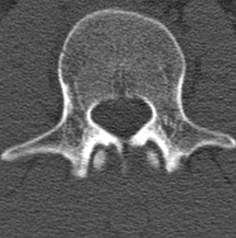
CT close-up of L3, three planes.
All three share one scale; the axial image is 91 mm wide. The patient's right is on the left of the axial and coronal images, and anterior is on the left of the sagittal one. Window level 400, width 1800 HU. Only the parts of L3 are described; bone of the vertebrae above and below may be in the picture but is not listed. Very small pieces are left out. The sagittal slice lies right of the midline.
Image 1, axial, parts of L3: the vertebral body, both pedicles, both transverse processes, both superior articular processes and both laminae with the pars regions.
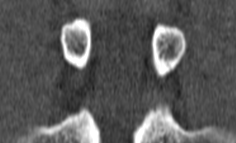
Image 2, coronal, parts of L3: both pedicles.
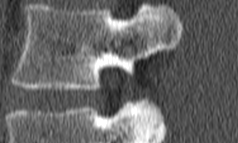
Image 3, sagittal, parts of L3: the vertebral body, the right pedicle, the right superior articular process and the right lamina and pars region.
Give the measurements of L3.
Width of the left pedicle on image 1: about 13 mm. The bony canal measures about 14 mm from front to back in the midline.